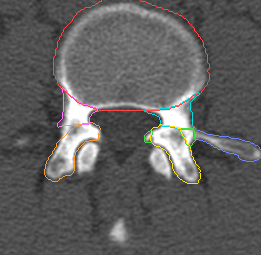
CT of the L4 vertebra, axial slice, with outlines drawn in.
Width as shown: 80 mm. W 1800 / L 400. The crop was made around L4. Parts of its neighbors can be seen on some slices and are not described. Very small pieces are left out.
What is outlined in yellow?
The left superior articular process of L4.
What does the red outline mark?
The vertebral body of L4.
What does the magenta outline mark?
The right pedicle of L4.
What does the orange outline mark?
The right superior articular process of L4.
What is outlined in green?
The left lamina and pars region of L4.
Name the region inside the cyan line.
The left pedicle of L4.
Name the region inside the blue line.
The left transverse process of L4.